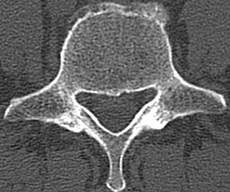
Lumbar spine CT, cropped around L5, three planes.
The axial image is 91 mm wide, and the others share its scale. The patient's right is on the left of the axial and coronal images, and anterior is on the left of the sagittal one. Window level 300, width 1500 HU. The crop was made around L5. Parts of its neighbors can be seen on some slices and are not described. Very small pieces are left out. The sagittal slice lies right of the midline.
Image 1, axial, parts of L5: the vertebral body, both pedicles, both transverse processes, both laminae with the pars regions and the spinous process.
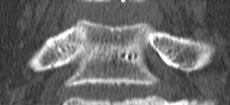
Image 2, coronal, parts of L5: the vertebral body, both pedicles and both transverse processes.
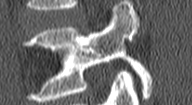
Image 3, sagittal, parts of L5: the vertebral body, the right pedicle, the right superior articular process, the right lamina and pars region and the right inferior articular process.